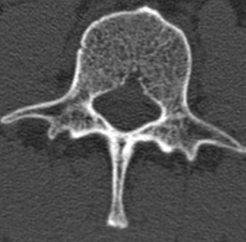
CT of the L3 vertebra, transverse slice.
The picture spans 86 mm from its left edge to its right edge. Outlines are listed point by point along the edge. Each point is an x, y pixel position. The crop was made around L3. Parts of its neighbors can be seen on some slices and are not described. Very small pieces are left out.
Of L3, the slice shows the vertebral body, both pedicles, both transverse processes, both laminae with the pars regions and the spinous process. On this slice the right pedicle is about 11 mm wide and the left pedicle about 11 mm. On this slice the pedicles lie about 22 mm apart.
Position of the vertebral body of L3: outline 146,2 191,41 189,96 154,103 130,89 99,96 71,80 85,25.
The right pedicle of L3 is at outline 72,80 99,93 93,104 96,114 55,109 52,100 60,96.
Position of the left pedicle of L3: outline 186,93 190,108 199,117 194,127 147,125 159,114 155,101 177,98.
The right transverse process of L3 is at outline 52,100 56,110 50,123 36,118 28,118 9,126 0,124 0,117 13,109.
The left transverse process of L3 is at outline 198,118 245,144 245,154 238,155 216,146 200,146 193,134.
Right lamina and pars region of L3: outline 56,109 82,111 90,114 99,112 113,125 124,131 121,155 111,158 105,138 98,134 71,140 66,133 55,140 48,140 46,131.
The left lamina and pars region of L3 is at outline 143,124 166,127 193,126 197,142 200,145 196,160 189,163 181,153 176,151 164,155 153,143 140,143 132,158 121,155 124,131 129,131.
The spinous process of L3 is at outline 117,155 131,158 124,193 124,205 129,221 126,229 106,226 111,200 111,158.